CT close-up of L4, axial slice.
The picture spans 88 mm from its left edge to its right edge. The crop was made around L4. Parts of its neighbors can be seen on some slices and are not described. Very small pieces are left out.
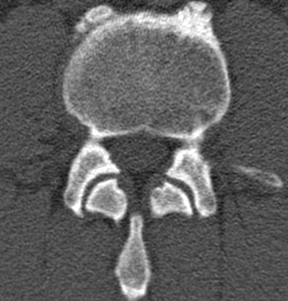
Findings: The slice cuts L4 through the vertebral body, both pedicles, the left transverse process and both superior articular processes.